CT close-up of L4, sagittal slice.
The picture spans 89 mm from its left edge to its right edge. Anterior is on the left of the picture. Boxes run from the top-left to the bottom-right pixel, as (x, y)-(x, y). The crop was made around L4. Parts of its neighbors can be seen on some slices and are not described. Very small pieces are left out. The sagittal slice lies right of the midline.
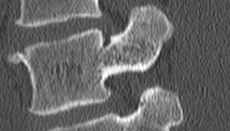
The slice cuts L4 through the vertebral body, the right pedicle, the right superior articular process and the right lamina and pars region.
Vertebral body of L4: box (7, 27)-(113, 116).
Position of the right pedicle of L4: box (103, 32)-(126, 82).
The right superior articular process of L4 is at box (123, 4)-(173, 56).
The right lamina and pars region of L4 is at box (124, 37)-(159, 74).